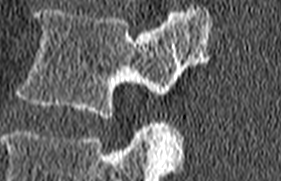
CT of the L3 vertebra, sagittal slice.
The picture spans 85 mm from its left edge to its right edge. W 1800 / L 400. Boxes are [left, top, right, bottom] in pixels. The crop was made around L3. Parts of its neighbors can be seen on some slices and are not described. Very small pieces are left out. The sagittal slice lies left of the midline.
Parts of L3 on this slice: the vertebral body, the left pedicle, the left superior articular process and the left lamina and pars region.
Vertebral body of L3: box [13, 7, 132, 121].
Position of the left pedicle of L3: box [121, 31, 150, 87].
The left superior articular process of L3 is at box [160, 3, 215, 70].
The left lamina and pars region of L3 is at box [147, 26, 185, 95].